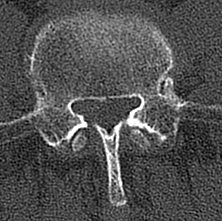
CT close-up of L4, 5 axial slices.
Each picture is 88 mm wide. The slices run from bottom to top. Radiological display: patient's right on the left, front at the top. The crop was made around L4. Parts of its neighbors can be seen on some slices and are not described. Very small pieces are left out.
Image 1, axial, parts of L4: both inferior articular processes.
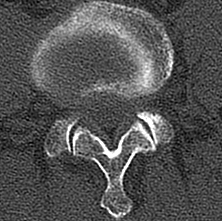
Image 2, axial, parts of L4: the vertebral body, both laminae, both inferior articular processes and the spinous process.
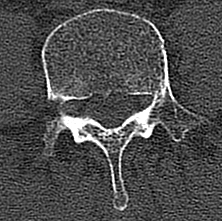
Image 3, axial, parts of L4: the vertebral body, both pedicles, the left transverse process, both laminae with the pars regions and the spinous process.
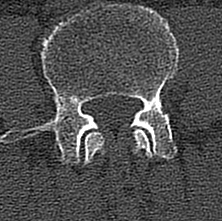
Image 4, axial, parts of L4: the vertebral body, both pedicles, the right transverse process, both superior articular processes and both laminae with the pars regions.
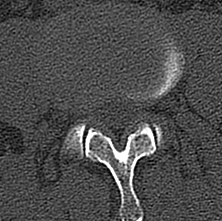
Image 5, axial, parts of L4: the right superior articular process.
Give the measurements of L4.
- On image 4 the right pedicle is about 11 mm wide and the left pedicle about 7 mm.
- On image 4 the pedicles lie about 24 mm apart.
- The vertebral body measures about 50 mm across at its waist and 35 mm from front to back.